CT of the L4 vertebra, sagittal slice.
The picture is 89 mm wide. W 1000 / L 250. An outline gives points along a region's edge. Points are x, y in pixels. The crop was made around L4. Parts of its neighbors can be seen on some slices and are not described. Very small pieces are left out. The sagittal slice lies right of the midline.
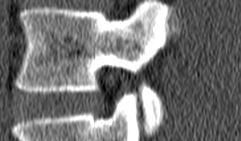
Of L4, the slice shows the vertebral body, the right pedicle, the right superior articular process, the right lamina and pars region and the right inferior articular process.
Vertebral body of L4: outline 31,8 99,11 109,21 98,90 30,93 17,87 27,47 19,16.
Position of the right pedicle of L4: outline 110,21 124,23 125,64 121,68 102,64 103,41.
Right superior articular process of L4: outline 142,0 164,2 180,22 164,49 141,40 133,29 129,17.
The right lamina and pars region of L4 appears in 2 pieces: outline 126,18 130,19 136,34 142,40 153,43 160,49 141,73 132,73 124,68 123,21; outline 143,80 152,88 155,89 155,91 141,91 139,92 139,85 141,84.
The right inferior articular process of L4 is at outline 156,90 163,100 164,116 158,131 148,136 143,130 144,115 139,93.